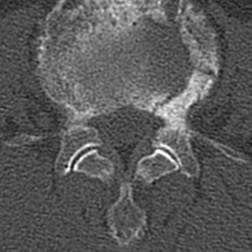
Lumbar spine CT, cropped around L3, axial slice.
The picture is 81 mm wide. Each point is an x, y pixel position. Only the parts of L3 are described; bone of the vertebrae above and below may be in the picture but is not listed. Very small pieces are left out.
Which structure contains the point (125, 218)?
The spinous process of L3.
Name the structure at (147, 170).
The left lamina of L3.
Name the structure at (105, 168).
The right lamina of L3.
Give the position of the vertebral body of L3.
(48, 43); (198, 18).
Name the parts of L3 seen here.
The vertebral body, both laminae, both inferior articular processes and the spinous process.